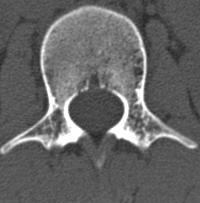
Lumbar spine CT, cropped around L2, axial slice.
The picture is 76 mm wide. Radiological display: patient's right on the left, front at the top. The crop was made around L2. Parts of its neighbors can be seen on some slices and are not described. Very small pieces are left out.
Findings: The slice cuts L2 through the vertebral body, both pedicles, both transverse processes and both laminae with the pars regions. On this slice the right pedicle is about 8 mm wide and the left pedicle about 9 mm. On this slice the pedicles lie about 20 mm apart.